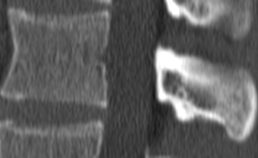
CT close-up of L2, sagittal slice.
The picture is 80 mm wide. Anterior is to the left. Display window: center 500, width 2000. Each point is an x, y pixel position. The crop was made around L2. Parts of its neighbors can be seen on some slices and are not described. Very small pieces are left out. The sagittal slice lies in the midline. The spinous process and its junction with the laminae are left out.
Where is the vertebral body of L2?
(60, 58).
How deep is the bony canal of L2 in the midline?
Midline anteroposterior diameter of the bony canal: about 15 mm.